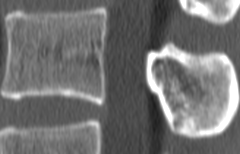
Lumbar spine CT, cropped around L3, sagittal slice.
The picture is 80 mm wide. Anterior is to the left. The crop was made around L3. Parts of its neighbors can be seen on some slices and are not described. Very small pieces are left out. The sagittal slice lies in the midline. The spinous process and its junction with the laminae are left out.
Parts of L3 on this slice: the vertebral body. The body is about 30 mm high at the front, 28 mm centrally and 32 mm at the back. Midline anteroposterior diameter of the bony canal: about 14 mm.